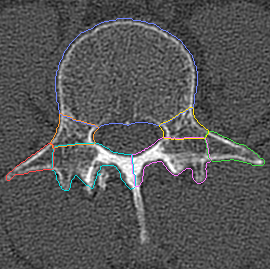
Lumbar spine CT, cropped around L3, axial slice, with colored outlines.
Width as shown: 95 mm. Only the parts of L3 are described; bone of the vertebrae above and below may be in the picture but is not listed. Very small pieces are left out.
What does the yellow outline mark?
The left pedicle of L3.
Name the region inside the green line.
The left transverse process of L3.
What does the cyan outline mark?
The right lamina and pars region of L3.
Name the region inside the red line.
The right transverse process of L3.
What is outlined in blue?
The vertebral body of L3.
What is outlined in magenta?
The left lamina and pars region of L3.
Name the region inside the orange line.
The right pedicle of L3.